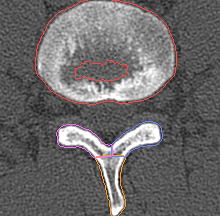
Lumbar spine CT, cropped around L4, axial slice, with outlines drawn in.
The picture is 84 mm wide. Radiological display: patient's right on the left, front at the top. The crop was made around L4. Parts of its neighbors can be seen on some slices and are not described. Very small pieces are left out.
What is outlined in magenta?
The right lamina of L4.
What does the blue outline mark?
The left lamina of L4.
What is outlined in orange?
The spinous process of L4.
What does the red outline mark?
The vertebral body of L4.